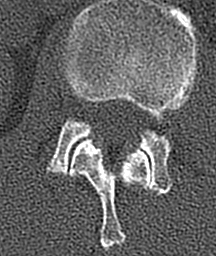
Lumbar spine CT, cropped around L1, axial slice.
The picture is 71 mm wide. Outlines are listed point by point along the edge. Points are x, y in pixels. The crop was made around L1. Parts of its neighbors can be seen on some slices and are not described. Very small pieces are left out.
Findings: Of L1, the slice shows both laminae, both inferior articular processes and the spinous process.
The right lamina of L1 is at outline (94, 144) (102, 149) (104, 166) (112, 172) (111, 187) (92, 186) (83, 176) (79, 176).
The left lamina of L1 is at outline (129, 153) (132, 153) (138, 175) (145, 188) (138, 184) (127, 186) (120, 179) (116, 182) (115, 187) (111, 187) (112, 173) (117, 174) (121, 170) (122, 162).
The right inferior articular process of L1 is at outline (88, 139) (94, 145) (79, 175) (71, 177) (68, 173) (72, 152) (79, 142).
Left inferior articular process of L1: outline (135, 150) (141, 150) (149, 158) (159, 191) (148, 190) (143, 186) (132, 155).
Spinous process of L1: outline (93, 185) (115, 188) (116, 205) (126, 235) (122, 245) (107, 252) (100, 245) (101, 204).